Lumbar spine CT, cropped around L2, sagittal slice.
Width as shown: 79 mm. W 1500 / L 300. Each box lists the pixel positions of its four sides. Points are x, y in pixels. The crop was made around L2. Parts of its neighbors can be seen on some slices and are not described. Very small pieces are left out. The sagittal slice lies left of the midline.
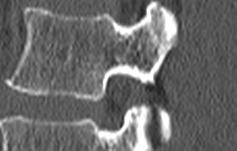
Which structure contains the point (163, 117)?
The left inferior articular process of L2.
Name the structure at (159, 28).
The left superior articular process of L2.
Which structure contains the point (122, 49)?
The left pedicle of L2.
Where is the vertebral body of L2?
Box left=3, top=8, right=121, bottom=101.